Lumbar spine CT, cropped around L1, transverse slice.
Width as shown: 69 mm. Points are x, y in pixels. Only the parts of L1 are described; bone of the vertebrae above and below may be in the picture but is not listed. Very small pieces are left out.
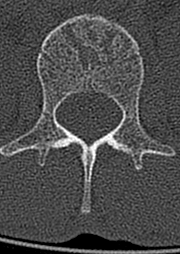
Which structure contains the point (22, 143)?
The right transverse process of L1.
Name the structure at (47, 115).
The right pedicle of L1.
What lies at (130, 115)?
The left pedicle of L1.
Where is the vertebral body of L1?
(87, 53).
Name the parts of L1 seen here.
The vertebral body, both pedicles, both transverse processes, both superior articular processes, both laminae with the pars regions and the spinous process.
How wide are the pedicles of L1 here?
Widths on this slice: right pedicle about 6 mm, left pedicle about 7 mm.